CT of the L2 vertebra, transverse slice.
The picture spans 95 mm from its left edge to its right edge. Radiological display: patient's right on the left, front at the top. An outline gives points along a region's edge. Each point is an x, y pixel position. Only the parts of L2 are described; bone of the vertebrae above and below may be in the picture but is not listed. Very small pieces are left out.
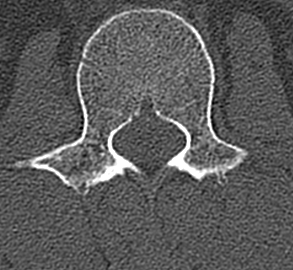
Parts of L2 on this slice: the vertebral body, both pedicles, both transverse processes and both laminae with the pars regions.
Vertebral body of L2: outline 137,7 176,12 198,29 215,67 211,122 175,127 143,120 121,130 82,124 75,76 83,45 105,19.
Position of the right pedicle of L2: outline 84,123 94,129 117,128 120,130 114,137 111,147 102,146 93,149 72,147 69,149 67,144 81,134.
The left pedicle of L2 is at outline 212,121 216,134 224,141 222,146 185,145 184,136 177,127.
The right transverse process of L2 is at outline 61,145 69,145 69,150 59,175 38,170 29,164 33,157.
The left transverse process of L2 is at outline 224,141 247,151 248,159 240,166 232,167 222,147.
Right lamina and pars region of L2: outline 101,146 113,146 120,155 138,166 141,173 126,170 123,176 98,183 85,193 77,193 61,182 58,176 71,147 92,149.
The left lamina and pars region of L2 is at outline 184,145 222,146 233,168 225,176 208,175 199,181 165,166.